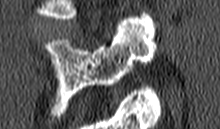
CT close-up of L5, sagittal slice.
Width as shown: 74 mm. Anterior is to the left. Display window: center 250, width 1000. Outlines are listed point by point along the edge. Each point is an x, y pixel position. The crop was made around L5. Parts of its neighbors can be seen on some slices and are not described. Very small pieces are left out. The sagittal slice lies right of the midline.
Vertebral body of L5: outline 47,38 69,38 73,46 82,52 74,60 71,91 75,95 60,118 50,114 53,106 51,101 57,94 57,84 52,61 43,51 45,43 50,41.
Right pedicle of L5: outline 98,46 100,49 106,50 103,53 103,71 94,78 99,83 83,88 76,95 72,94 76,54 81,52 80,49 95,49.
Position of the right superior articular process of L5: outline 140,10 145,10 154,22 155,54 126,54 129,47 111,44 117,22 125,17 136,17.
The right lamina and pars region of L5 is at outline 113,45 130,47 126,51 127,54 156,55 151,61 138,61 137,68 114,85 97,85 99,81 94,79 103,70 103,52 113,49.
Findings: Parts of L5 on this slice: the vertebral body, the right pedicle, the right superior articular process and the right lamina and pars region.